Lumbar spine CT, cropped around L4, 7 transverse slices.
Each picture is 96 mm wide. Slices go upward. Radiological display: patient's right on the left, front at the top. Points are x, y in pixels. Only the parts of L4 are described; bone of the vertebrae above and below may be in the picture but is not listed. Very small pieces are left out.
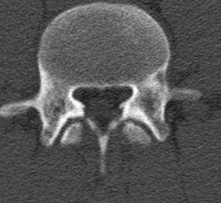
Image 1, axial, parts of L4: right inferior articular process of L4 at (72, 134); left inferior articular process of L4 at (136, 134).
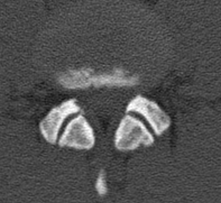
Image 2, axial, parts of L4: right lamina of L4 at (87, 141); left lamina of L4 at (122, 141); right inferior articular process of L4 at (72, 133); left inferior articular process of L4 at (138, 131); spinous process of L4 at (101, 186).
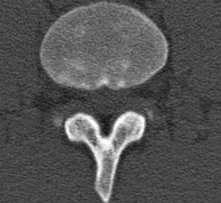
Image 3, axial, parts of L4: vertebral body of L4 at (105, 44); right lamina of L4 at (80, 127); left lamina of L4 at (130, 126); spinous process of L4 at (106, 166).
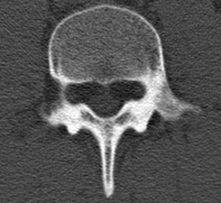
Image 4, axial, parts of L4: vertebral body of L4 at (105, 43); right pedicle of L4 at (62, 102); left pedicle of L4 at (157, 89); left transverse process of L4 at (181, 106); right lamina and pars region of L4 at (77, 117); left lamina and pars region of L4 at (134, 114); spinous process of L4 at (108, 154).
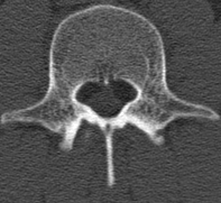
Image 5, axial, parts of L4: vertebral body of L4 at (104, 42); right pedicle of L4 at (58, 94); left pedicle of L4 at (156, 91); right transverse process of L4 at (31, 114); left transverse process of L4 at (180, 108); right superior articular process of L4 at (68, 134); left superior articular process of L4 at (158, 139); right lamina and pars region of L4 at (53, 119); left lamina and pars region of L4 at (146, 117); spinous process of L4 at (110, 173).
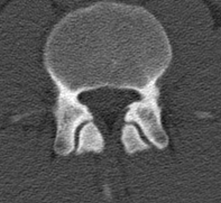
Image 6, axial, parts of L4: vertebral body of L4 at (108, 44); right pedicle of L4 at (64, 96); left pedicle of L4 at (150, 93); right transverse process of L4 at (16, 118); left transverse process of L4 at (205, 115); right superior articular process of L4 at (64, 143); left superior articular process of L4 at (149, 121); right lamina and pars region of L4 at (57, 112); left lamina and pars region of L4 at (157, 108).
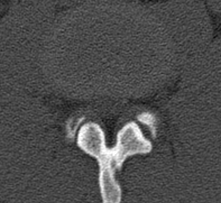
Image 7, axial, parts of L4: right superior articular process of L4 at (70, 131); left superior articular process of L4 at (148, 119).
- Widths on image 5: right pedicle about 14 mm, left pedicle about 15 mm.
- On image 5 the pedicles lie about 25 mm apart.
- The bony canal measures about 14 mm from front to back in the midline.
- The body is about 52 mm wide and 35 mm deep at mid-height.